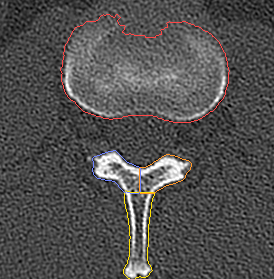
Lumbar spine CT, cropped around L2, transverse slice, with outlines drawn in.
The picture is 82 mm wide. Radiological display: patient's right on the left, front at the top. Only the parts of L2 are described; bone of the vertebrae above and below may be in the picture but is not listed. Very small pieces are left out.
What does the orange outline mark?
The left lamina of L2.
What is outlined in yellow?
The spinous process of L2.
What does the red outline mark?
The vertebral body of L2.
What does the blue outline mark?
The right lamina of L2.